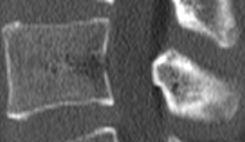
Lumbar spine CT, cropped around L4, sagittal slice.
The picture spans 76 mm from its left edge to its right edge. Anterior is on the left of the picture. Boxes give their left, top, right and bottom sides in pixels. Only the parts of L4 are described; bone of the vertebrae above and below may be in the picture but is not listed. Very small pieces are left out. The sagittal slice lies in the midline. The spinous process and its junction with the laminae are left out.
Parts of L4 on this slice: the vertebral body. The body is about 31 mm high at the front, 25 mm centrally and 27 mm at the back. Midline anteroposterior diameter of the bony canal: about 14 mm.
{"vertebral body of L4": "box left=0, top=18, right=115, bottom=121"}